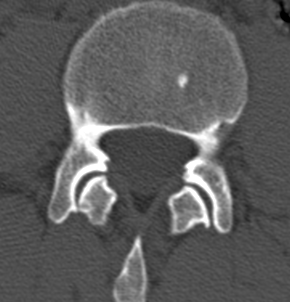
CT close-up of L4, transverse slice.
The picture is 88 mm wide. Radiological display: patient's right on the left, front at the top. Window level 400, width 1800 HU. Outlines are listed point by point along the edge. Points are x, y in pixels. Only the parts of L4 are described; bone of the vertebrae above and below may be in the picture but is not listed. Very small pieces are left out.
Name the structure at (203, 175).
The left superior articular process of L4.
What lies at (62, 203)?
The right superior articular process of L4.
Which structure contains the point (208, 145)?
The left pedicle of L4.
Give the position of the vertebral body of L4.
Outline 134,0 201,7 232,29 250,77 235,124 186,139 153,129 105,134 68,118 61,84 71,46 100,13.
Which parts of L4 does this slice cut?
The vertebral body, both pedicles and both superior articular processes.